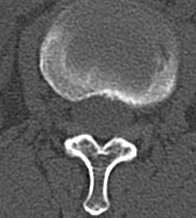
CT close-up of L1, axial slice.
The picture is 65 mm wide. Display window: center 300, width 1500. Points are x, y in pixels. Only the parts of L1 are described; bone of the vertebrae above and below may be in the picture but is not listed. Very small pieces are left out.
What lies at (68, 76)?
The vertebral body of L1.
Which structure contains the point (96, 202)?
The spinous process of L1.
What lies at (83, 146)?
The right lamina of L1.
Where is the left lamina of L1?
(118, 149).